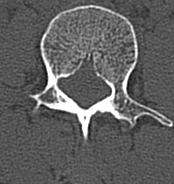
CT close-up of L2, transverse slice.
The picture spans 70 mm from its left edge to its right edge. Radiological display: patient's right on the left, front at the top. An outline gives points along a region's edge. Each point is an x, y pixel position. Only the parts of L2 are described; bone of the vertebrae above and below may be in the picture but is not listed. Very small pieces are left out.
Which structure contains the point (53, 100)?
The right lamina and pars region of L2.
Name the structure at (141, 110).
The left transverse process of L2.
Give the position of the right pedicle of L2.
Outline (48, 75) (59, 78) (58, 85) (63, 93) (42, 91) (46, 85).